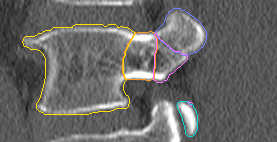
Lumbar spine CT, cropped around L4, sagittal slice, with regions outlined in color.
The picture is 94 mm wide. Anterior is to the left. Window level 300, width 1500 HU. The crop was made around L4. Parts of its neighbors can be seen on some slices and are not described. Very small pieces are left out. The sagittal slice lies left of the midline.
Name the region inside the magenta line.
The left lamina and pars region of L4.
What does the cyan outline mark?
The left inferior articular process of L4.
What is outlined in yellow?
The vertebral body of L4.
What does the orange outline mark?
The left pedicle of L4.
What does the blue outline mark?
The left superior articular process of L4.